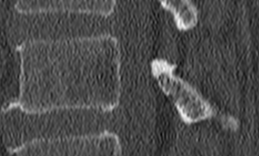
Lumbar spine CT, cropped around L3, sagittal slice.
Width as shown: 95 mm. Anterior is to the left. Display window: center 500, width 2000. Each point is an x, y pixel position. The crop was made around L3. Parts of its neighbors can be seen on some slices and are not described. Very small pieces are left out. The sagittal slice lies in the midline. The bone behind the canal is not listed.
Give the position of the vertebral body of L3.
(67, 73).
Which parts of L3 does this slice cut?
The vertebral body.
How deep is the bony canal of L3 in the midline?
Midline anteroposterior diameter of the bony canal: about 11 mm.